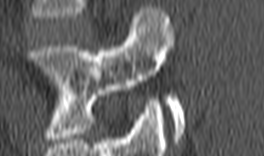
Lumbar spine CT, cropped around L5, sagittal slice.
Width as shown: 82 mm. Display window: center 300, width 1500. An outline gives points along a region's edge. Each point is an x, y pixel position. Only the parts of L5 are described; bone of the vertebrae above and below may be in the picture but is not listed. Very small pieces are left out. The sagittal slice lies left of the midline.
{"vertebral body of L5": "outline 73,46 81,52 97,51 94,127 78,138 49,142 46,131 57,87 26,56 39,47", "left pedicle of L5": "outline 103,46 123,46 129,52 128,90 122,87 94,100 97,51", "left superior articular process of L5": "outline 147,6 165,9 174,27 173,49 161,66 136,65 123,45 134,14", "left lamina and pars region of L5": "outline 129,52 136,66 161,67 157,76 151,76 149,81 138,81 133,91 128,91", "left inferior articular process of L5": "outline 180,98 188,129 176,146 171,114 163,101"}
Parts of L5 on this slice: the vertebral body, the left pedicle, the left superior articular process, the left lamina and pars region and the left inferior articular process.